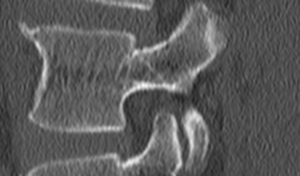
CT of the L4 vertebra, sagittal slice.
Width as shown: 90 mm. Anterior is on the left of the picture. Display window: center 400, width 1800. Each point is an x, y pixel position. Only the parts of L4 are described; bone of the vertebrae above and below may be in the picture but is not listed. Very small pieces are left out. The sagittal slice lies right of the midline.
Findings: The slice cuts L4 through the vertebral body, the right pedicle, the right superior articular process, the right lamina and pars region and the right inferior articular process.
The vertebral body of L4 is at (86, 74).
Position of the right pedicle of L4: (153, 71).
Right superior articular process of L4: (196, 39).
Right lamina and pars region of L4: (181, 79).
Position of the right inferior articular process of L4: (196, 129).